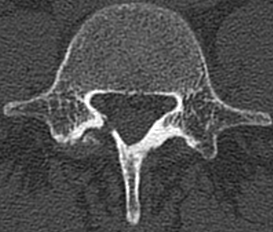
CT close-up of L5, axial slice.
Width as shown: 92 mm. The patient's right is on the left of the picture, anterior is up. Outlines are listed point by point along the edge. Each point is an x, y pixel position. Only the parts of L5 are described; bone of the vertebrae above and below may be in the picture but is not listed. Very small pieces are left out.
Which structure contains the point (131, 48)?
The vertebral body of L5.
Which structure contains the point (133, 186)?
The spinous process of L5.
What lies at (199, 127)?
The left lamina and pars region of L5.
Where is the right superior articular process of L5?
Outline (95, 107) (103, 114) (103, 127) (99, 131) (86, 131) (73, 147) (65, 143) (56, 144) (52, 139) (62, 124) (70, 117).
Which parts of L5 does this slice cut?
The vertebral body, both pedicles, both transverse processes, the right superior articular process, both laminae with the pars regions and the spinous process.